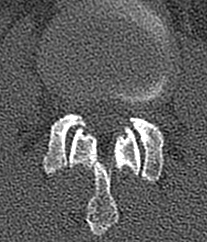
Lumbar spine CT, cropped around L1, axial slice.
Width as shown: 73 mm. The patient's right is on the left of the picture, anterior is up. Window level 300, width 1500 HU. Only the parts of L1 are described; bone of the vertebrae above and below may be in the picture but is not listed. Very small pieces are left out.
Findings: Of L1, the slice shows both laminae, both inferior articular processes and the spinous process.